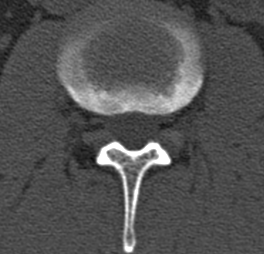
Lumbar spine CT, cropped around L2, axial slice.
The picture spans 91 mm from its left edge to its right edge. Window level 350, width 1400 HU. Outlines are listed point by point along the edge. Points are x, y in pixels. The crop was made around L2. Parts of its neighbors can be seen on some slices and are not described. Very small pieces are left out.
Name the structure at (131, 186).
The spinous process of L2.
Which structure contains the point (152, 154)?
The left lamina of L2.
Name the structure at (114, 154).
The right lamina of L2.
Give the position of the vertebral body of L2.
Outline 167,25 190,30 200,45 203,85 180,111 163,116 94,114 80,108 60,82 56,63 62,46 72,37 93,33 85,55 95,82 110,89 144,86 163,90 173,77 177,53.
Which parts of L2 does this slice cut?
The vertebral body, both laminae and the spinous process.